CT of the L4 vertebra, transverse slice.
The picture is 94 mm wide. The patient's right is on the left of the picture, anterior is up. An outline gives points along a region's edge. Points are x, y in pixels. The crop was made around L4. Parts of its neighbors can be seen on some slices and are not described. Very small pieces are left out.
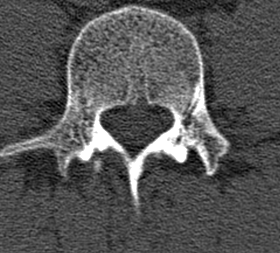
Position of the vertebral body of L4: outline (129, 4) (160, 8) (197, 35) (207, 99) (170, 110) (144, 104) (107, 110) (65, 95) (65, 60) (78, 29).
Right pedicle of L4: outline (66, 95) (106, 107) (100, 120) (109, 133) (82, 132) (63, 134) (57, 137) (52, 130) (64, 111).
Position of the left pedicle of L4: outline (202, 100) (205, 100) (218, 131) (215, 134) (167, 132) (174, 123) (169, 110).
Position of the right transverse process of L4: outline (51, 130) (57, 135) (53, 147) (47, 150) (30, 151) (8, 160) (0, 158) (0, 149) (3, 146) (14, 141) (35, 137).
Left transverse process of L4: outline (216, 132) (222, 133) (230, 141) (227, 153) (221, 153) (217, 148).
Right lamina and pars region of L4: outline (81, 132) (107, 132) (113, 135) (132, 158) (135, 155) (137, 180) (128, 180) (123, 158) (111, 150) (97, 152) (90, 162) (75, 159) (71, 162) (67, 174) (63, 176) (60, 174) (51, 147) (59, 135).
The left lamina and pars region of L4 is at outline (165, 132) (215, 134) (217, 147) (223, 153) (216, 174) (214, 176) (204, 175) (202, 162) (191, 148) (189, 151) (188, 160) (182, 165) (165, 154) (161, 154) (159, 157) (151, 155) (145, 162) (144, 173) (138, 181) (135, 171) (135, 155) (159, 134).
The spinous process of L4 is at outline (129, 179) (139, 181) (140, 215) (135, 214) (128, 188).
- Of L4, the slice shows the vertebral body, both pedicles, both transverse processes, both laminae with the pars regions and the spinous process.
- Widths on this slice: right pedicle about 12 mm, left pedicle about 13 mm.
- On this slice the pedicles lie about 23 mm apart.